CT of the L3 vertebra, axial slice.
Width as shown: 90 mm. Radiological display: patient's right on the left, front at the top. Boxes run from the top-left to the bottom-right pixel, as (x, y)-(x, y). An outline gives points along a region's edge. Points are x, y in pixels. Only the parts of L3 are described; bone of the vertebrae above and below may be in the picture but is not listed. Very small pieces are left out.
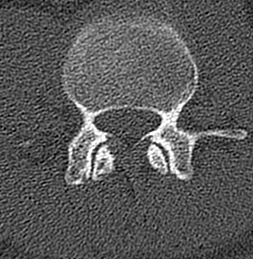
Vertebral body of L3: box (60, 11)-(199, 114).
Position of the right pedicle of L3: box (78, 109)-(100, 126).
Position of the left pedicle of L3: box (157, 107)-(184, 127).
Left transverse process of L3: box (200, 129)-(248, 139).
Position of the right superior articular process of L3: box (66, 126)-(108, 185).
The left superior articular process of L3 is at outline (160, 125) (169, 131) (180, 146) (184, 156) (183, 166) (193, 175) (192, 180) (176, 179) (170, 172) (166, 153) (160, 146) (152, 144) (150, 141) (149, 131).
The right lamina and pars region of L3 is at outline (88, 125) (95, 125) (86, 129) (76, 139) (74, 143) (71, 163) (68, 170) (65, 181) (64, 174) (67, 167) (67, 144) (83, 126).
The left lamina and pars region of L3 is at outline (162, 126) (178, 127) (199, 134) (198, 143) (193, 152) (193, 175) (183, 167) (184, 157) (180, 147) (169, 132).
The slice cuts L3 through the vertebral body, both pedicles, the left transverse process, both superior articular processes and both laminae with the pars regions. On this slice the left pedicle is about 6 mm wide.